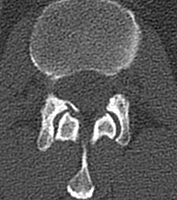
CT of the L1 vertebra, axial slice.
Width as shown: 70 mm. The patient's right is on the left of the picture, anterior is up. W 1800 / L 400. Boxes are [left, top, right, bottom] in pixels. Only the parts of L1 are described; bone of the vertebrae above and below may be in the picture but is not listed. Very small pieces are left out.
- The slice cuts L1 through both laminae, both inferior articular processes and the spinous process.
The right lamina of L1 is at box [64, 117, 80, 143].
Position of the left lamina of L1: box [91, 117, 108, 145].
Right inferior articular process of L1: box [55, 112, 73, 142].
The left inferior articular process of L1 is at box [103, 113, 117, 139].
Spinous process of L1: box [67, 152, 95, 199].